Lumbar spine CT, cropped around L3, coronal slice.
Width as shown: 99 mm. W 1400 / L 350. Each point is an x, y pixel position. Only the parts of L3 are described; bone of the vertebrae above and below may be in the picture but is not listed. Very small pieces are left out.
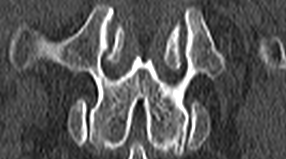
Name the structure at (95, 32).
The right superior articular process of L3.
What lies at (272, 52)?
The left transverse process of L3.
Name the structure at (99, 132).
The right inferior articular process of L3.
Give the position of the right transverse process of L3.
(27, 45).
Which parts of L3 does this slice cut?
Both transverse processes, both superior articular processes, both laminae with the pars regions and both inferior articular processes.